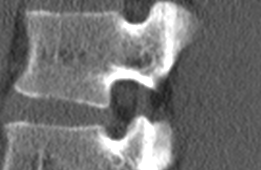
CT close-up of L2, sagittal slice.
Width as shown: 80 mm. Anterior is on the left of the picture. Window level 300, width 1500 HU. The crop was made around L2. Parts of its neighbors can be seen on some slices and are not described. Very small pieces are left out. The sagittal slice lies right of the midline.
Parts of L2 on this slice: the vertebral body, the right pedicle, the right superior articular process and the right lamina and pars region.